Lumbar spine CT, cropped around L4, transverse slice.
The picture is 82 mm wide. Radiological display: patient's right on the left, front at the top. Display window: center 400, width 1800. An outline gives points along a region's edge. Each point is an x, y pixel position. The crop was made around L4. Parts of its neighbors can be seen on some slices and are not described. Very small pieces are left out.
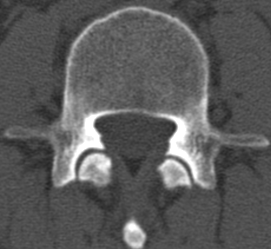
The slice cuts L4 through the vertebral body, both pedicles, both transverse processes, both superior articular processes and both laminae with the pars regions.
Vertebral body of L4: outline 127,3 193,24 211,54 212,96 155,121 96,111 59,86 71,38.
The right pedicle of L4 is at outline 61,86 84,104 113,115 100,119 95,124 95,129 52,128 51,124 56,120 62,101.
The left pedicle of L4 is at outline 208,95 211,121 216,131 177,133 176,126 169,120 158,119 173,114.
Right transverse process of L4: outline 22,124 31,127 51,125 57,130 50,140 11,140 2,134 4,128 10,125.
The left transverse process of L4 is at outline 217,129 263,134 270,140 270,145 266,148 218,147 212,138.
Right superior articular process of L4: outline 97,127 104,135 106,151 85,152 79,159 77,181 65,188 52,188 51,163 61,143.
The left superior articular process of L4 is at outline 174,130 200,141 210,151 218,177 218,188 212,191 203,190 192,180 190,170 179,158 166,157 166,138 168,139.
The right lamina and pars region of L4 is at outline 57,128 91,129 67,139 53,157 52,147 46,140 54,135.
The left lamina and pars region of L4 is at outline 217,130 212,138 217,146 223,147 215,158 215,166 210,152 199,141 180,133 212,132.